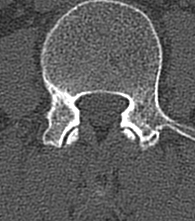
Lumbar spine CT, cropped around L2, 6 axial slices.
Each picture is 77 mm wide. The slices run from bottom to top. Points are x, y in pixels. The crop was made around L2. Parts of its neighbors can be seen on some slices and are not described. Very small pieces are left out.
Image 1, axial, parts of L2: left inferior articular process of L2 at (129, 134).
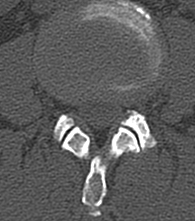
Image 2, axial, parts of L2: right lamina of L2 at (81, 148); left lamina of L2 at (116, 149); right inferior articular process of L2 at (68, 141); left inferior articular process of L2 at (130, 142); spinous process of L2 at (94, 190).
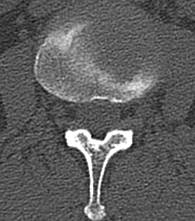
Image 3, axial, parts of L2: vertebral body of L2 at (73, 62); right lamina of L2 at (81, 139); left lamina of L2 at (115, 140); spinous process of L2 at (94, 210).
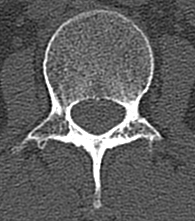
Image 4, axial, parts of L2: vertebral body of L2 at (98, 55); right pedicle of L2 at (57, 112); left pedicle of L2 at (132, 113); right transverse process of L2 at (30, 136); right lamina and pars region of L2 at (65, 131); left lamina and pars region of L2 at (123, 133); spinous process of L2 at (97, 157).
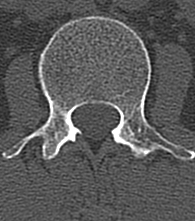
Image 5, axial, parts of L2: vertebral body of L2 at (91, 59); right pedicle of L2 at (54, 114); left pedicle of L2 at (137, 114); right transverse process of L2 at (16, 149); left transverse process of L2 at (180, 152); right superior articular process of L2 at (53, 151); left superior articular process of L2 at (139, 153); right lamina and pars region of L2 at (54, 132); left lamina and pars region of L2 at (140, 132).
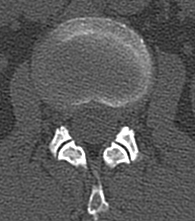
Image 6, axial, parts of L2: vertebral body of L2 at (125, 62); right superior articular process of L2 at (61, 135); left superior articular process of L2 at (136, 156).
Widths on image 5: right pedicle about 9 mm, left pedicle about 10 mm. On image 5 the pedicles lie about 19 mm apart. Midline anteroposterior diameter of the bony canal: about 13 mm. The body is about 44 mm wide and 35 mm deep at mid-height.